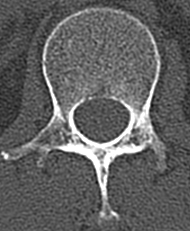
Lumbar spine CT, cropped around L1, axial slice.
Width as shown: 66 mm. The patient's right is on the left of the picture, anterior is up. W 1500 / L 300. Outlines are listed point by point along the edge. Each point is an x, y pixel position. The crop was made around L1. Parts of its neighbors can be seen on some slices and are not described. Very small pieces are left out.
Parts of L1 on this slice: the vertebral body, both pedicles, both transverse processes, both laminae with the pars regions and the spinous process. Widths on this slice: right pedicle about 8 mm, left pedicle about 8 mm. On this slice the pedicles lie about 18 mm apart.
Vertebral body of L1: outline 88,7 130,12 152,31 162,71 150,110 127,110 105,99 76,109 53,104 40,72 43,44 58,21.
The right pedicle of L1 is at outline 53,104 75,109 75,128 45,128 52,115.
Position of the left pedicle of L1: outline 128,110 150,110 153,128 129,126.
Position of the right transverse process of L1: outline 36,137 33,148 21,158 10,161 2,158 3,151 17,148.
The left transverse process of L1 is at outline 163,143 172,150 181,153 184,158 182,159 180,156 175,155 171,152 167,154 166,160 163,162.
The right lamina and pars region of L1 is at outline 53,127 77,127 91,140 102,143 104,164 91,162 82,155 54,150 39,166 39,155 32,149 36,136 42,129.
Left lamina and pars region of L1: outline 127,125 151,127 156,131 163,142 161,167 157,166 154,153 149,148 140,153 122,155 110,164 104,164 102,142 116,137.
Position of the spinous process of L1: outline 91,162 110,164 108,202 111,209 118,213 118,220 98,219 103,202.